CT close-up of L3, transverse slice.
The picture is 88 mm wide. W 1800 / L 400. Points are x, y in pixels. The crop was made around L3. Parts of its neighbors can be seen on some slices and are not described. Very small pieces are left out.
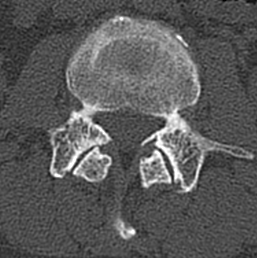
Of L3, the slice shows the vertebral body, both pedicles, both transverse processes, both superior articular processes and the left lamina and pars region. On this slice the right pedicle is about 5 mm wide and the left pedicle about 6 mm.
Vertebral body of L3: (141, 65).
The right pedicle of L3 is at (85, 114).
The left pedicle of L3 is at (175, 122).
Position of the right transverse process of L3: (54, 133).
The left transverse process of L3 is at (206, 146).
Position of the right superior articular process of L3: (76, 140).
The left superior articular process of L3 is at (182, 160).
Left lamina and pars region of L3: (199, 157).